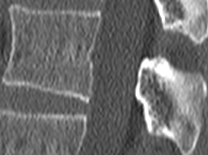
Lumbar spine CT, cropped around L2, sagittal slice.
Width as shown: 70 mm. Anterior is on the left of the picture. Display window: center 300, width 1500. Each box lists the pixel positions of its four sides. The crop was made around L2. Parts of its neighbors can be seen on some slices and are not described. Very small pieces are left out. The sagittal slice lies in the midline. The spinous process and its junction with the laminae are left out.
Parts of L2 on this slice: the vertebral body. The bony canal measures about 15 mm from front to back in the midline.
The vertebral body of L2 is at box left=1, top=2, right=104, bottom=103.